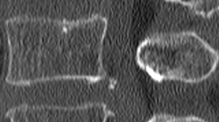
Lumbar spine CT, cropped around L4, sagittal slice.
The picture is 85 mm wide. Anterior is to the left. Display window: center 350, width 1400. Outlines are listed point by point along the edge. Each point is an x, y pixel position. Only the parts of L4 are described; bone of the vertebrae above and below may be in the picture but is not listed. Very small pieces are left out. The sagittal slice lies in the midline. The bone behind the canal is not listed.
Of L4, the slice shows the vertebral body.
The vertebral body of L4 is at outline 85,14 109,18 101,58 108,77 116,80 114,88 109,80 0,86 10,64 4,22 14,16 82,20.